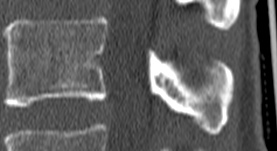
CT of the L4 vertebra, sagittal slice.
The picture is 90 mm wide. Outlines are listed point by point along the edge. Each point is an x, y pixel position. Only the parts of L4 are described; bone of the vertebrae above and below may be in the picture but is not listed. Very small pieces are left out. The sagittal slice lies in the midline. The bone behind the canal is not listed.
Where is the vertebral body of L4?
Outline 22,18 107,18 110,30 101,64 109,96 100,102 68,96 39,99 24,109 6,106 3,31.
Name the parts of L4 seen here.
The vertebral body.
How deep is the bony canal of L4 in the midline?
The bony canal measures about 14 mm from front to back in the midline.